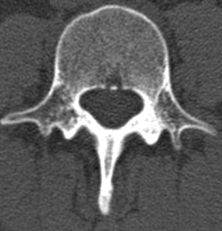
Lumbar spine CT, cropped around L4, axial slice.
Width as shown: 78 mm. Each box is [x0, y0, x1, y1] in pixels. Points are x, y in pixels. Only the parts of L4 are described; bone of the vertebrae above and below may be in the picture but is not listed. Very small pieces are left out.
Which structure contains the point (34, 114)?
The right transverse process of L4.
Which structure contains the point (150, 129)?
The left lamina and pars region of L4.
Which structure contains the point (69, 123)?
The right lamina and pars region of L4.
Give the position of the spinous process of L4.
Box [97, 162, 115, 215].
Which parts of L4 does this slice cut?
The vertebral body, both pedicles, both transverse processes, both laminae with the pars regions and the spinous process.
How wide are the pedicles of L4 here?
Widths on this slice: right pedicle about 12 mm, left pedicle about 12 mm.